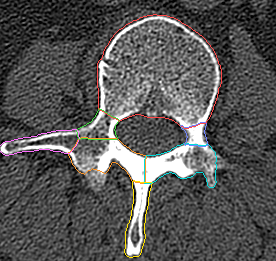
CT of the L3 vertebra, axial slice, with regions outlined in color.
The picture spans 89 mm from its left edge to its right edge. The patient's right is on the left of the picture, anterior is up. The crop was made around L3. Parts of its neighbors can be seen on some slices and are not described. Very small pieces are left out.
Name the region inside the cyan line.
The left lamina and pars region of L3.
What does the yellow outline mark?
The spinous process of L3.
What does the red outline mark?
The vertebral body of L3.
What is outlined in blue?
The left pedicle of L3.
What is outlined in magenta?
The right transverse process of L3.
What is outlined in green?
The right pedicle of L3.
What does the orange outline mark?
The right lamina and pars region of L3.